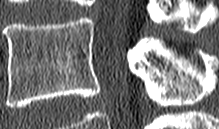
Lumbar spine CT, cropped around L4, sagittal slice.
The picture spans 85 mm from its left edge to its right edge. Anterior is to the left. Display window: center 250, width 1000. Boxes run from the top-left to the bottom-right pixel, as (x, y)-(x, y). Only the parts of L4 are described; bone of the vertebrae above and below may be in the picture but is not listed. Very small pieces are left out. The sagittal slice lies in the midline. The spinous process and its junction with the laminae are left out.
Of L4, the slice shows the vertebral body. The body is about 33 mm high at the front, 27 mm centrally and 31 mm at the back. The bony canal measures about 12 mm from front to back in the midline.
Vertebral body of L4: box (1, 16)-(103, 107).